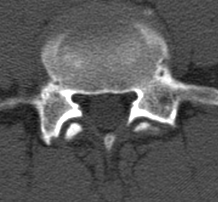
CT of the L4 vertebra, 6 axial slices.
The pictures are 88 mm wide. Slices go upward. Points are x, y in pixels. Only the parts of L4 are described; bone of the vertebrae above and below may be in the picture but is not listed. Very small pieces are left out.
Image 1, axial, parts of L4: right inferior articular process of L4 at (73, 130); left inferior articular process of L4 at (143, 125).
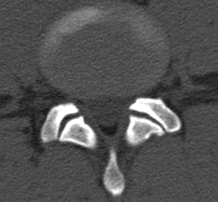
Image 2, axial, parts of L4: vertebral body of L4 at (75, 20); right lamina of L4 at (86, 138); left lamina of L4 at (134, 137); right inferior articular process of L4 at (69, 132); left inferior articular process of L4 at (149, 128); spinous process of L4 at (113, 178).
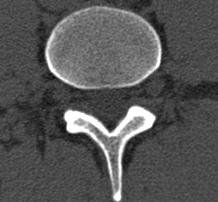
Image 3, axial, parts of L4: vertebral body of L4 at (99, 47); right lamina of L4 at (77, 122); left lamina of L4 at (137, 119); spinous process of L4 at (113, 157).
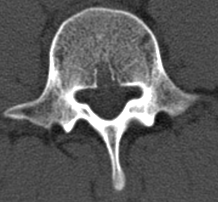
Image 4, axial, parts of L4: vertebral body of L4 at (97, 46); right pedicle of L4 at (54, 93); left pedicle of L4 at (162, 88); right transverse process of L4 at (31, 110); left transverse process of L4 at (186, 99); right lamina and pars region of L4 at (66, 117); left lamina and pars region of L4 at (144, 113); spinous process of L4 at (117, 175).
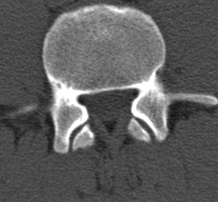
Image 5, axial, parts of L4: vertebral body of L4 at (96, 48); right pedicle of L4 at (60, 96); left pedicle of L4 at (156, 90); right transverse process of L4 at (28, 109); left transverse process of L4 at (203, 99); right superior articular process of L4 at (71, 117); left superior articular process of L4 at (151, 114); right lamina and pars region of L4 at (54, 111); left lamina and pars region of L4 at (165, 105).
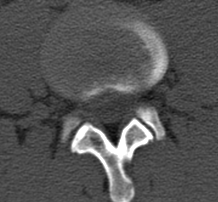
Image 6, axial, parts of L4: right superior articular process of L4 at (70, 124); left superior articular process of L4 at (150, 116).
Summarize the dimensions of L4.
Widths on image 5: right pedicle about 11 mm, left pedicle about 10 mm. On image 5 the pedicles lie about 23 mm apart. The bony canal measures about 13 mm from front to back in the midline. The body is about 47 mm wide and 32 mm deep at mid-height.